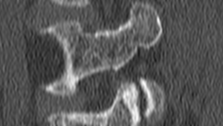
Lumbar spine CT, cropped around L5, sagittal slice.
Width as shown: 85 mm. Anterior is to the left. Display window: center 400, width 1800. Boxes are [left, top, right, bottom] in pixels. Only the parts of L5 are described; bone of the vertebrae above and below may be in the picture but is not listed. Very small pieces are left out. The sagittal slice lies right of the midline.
Parts of L5 on this slice: the vertebral body, the right pedicle, the right superior articular process, the right lamina and pars region and the right inferior articular process.
Position of the vertebral body of L5: box [35, 20, 90, 96].
Position of the right pedicle of L5: box [82, 30, 117, 78].
The right superior articular process of L5 is at box [120, 2, 164, 49].
The right lamina and pars region of L5 is at box [116, 27, 138, 70].
Position of the right inferior articular process of L5: box [138, 83, 165, 122].